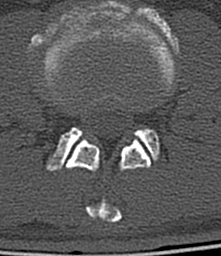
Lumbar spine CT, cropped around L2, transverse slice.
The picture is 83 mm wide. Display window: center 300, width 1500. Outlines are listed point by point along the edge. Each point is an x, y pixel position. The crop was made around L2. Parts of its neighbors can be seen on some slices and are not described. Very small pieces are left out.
- The slice cuts L2 through the vertebral body, both laminae, both inferior articular processes and the spinous process.
Position of the vertebral body of L2: outline 108,0 134,9 154,7 166,18 180,45 178,54 171,52 176,77 170,91 162,89 157,81 154,62 144,48 107,38 90,41 76,48 62,59 61,66 49,81 45,71 47,53 67,27 61,25 55,35 41,46 30,47 32,36 43,34 48,24 56,22 73,7 98,5.
Position of the right lamina of L2: outline 88,142 97,145 101,150 101,164 96,173 78,167 84,157.
The left lamina of L2 is at outline 133,141 134,148 146,168 119,171 120,150.
Position of the right inferior articular process of L2: outline 83,139 88,142 83,160 77,168 67,169 66,162 72,149.
Position of the left inferior articular process of L2: outline 137,139 144,144 151,156 152,164 149,168 139,159 134,149 133,141.
Spinous process of L2: outline 102,199 120,209 122,219 119,222 111,223 98,218 90,218 87,215 85,207 96,204.